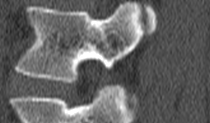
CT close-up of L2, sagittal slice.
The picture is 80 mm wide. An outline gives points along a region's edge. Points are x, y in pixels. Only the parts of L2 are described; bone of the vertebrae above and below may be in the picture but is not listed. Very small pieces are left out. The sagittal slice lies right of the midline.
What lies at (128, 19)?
The right superior articular process of L2.
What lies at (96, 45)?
The right pedicle of L2.
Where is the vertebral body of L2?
Outline 29,4 69,12 84,9 94,18 77,83 26,78 14,71 13,65 34,36 25,12.